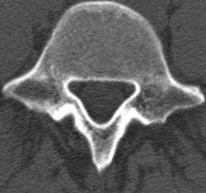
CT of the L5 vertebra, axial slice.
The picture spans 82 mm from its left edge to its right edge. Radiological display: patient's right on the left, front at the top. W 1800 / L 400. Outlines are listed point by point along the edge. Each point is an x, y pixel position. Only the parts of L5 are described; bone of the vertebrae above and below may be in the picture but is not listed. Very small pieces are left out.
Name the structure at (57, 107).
The right lamina and pars region of L5.
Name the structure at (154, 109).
The left lamina and pars region of L5.
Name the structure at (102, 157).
The spinous process of L5.
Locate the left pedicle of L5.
Outline 163,71 170,71 176,81 166,95 129,95 135,88 133,81.
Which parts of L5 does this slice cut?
The vertebral body, both pedicles, both transverse processes, both laminae with the pars regions and the spinous process.